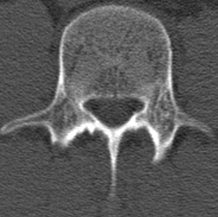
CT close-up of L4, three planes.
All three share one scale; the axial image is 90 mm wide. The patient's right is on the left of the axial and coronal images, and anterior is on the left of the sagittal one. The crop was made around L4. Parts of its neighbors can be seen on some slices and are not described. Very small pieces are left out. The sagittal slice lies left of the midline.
Image 1, axial, parts of L4: the vertebral body, both pedicles, both transverse processes, both superior articular processes, both laminae with the pars regions and the spinous process.
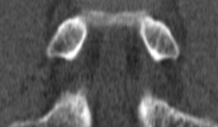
Image 2, coronal, parts of L4: the vertebral body and both pedicles.
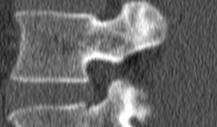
Image 3, sagittal, parts of L4: the vertebral body, the left pedicle, the left superior articular process and the left lamina and pars region.
Summary: Widths on image 1: right pedicle about 13 mm, left pedicle about 13 mm. The interpedicular distance on image 1 is about 23 mm. Midline anteroposterior diameter of the bony canal: about 11 mm.